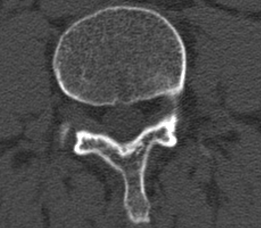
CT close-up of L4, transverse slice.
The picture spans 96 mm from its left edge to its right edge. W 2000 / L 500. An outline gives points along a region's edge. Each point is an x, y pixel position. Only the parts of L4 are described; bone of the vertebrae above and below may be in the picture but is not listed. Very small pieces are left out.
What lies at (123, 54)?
The vertebral body of L4.
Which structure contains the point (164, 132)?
The left lamina and pars region of L4.
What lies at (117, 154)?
The right lamina of L4.
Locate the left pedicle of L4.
Outline 183,89 178,101 178,115 183,117 165,119 165,116 171,112 173,107 172,101 167,96.
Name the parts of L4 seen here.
The vertebral body, the left pedicle, the right lamina, the left lamina and pars region and the spinous process.